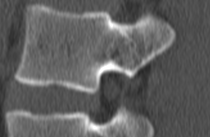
CT close-up of L3, sagittal slice.
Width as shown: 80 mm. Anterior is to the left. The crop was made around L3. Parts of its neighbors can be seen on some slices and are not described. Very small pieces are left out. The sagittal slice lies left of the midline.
The slice cuts L3 through the vertebral body, the left pedicle, the left superior articular process and the left lamina and pars region.